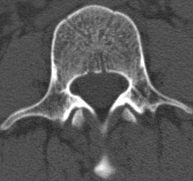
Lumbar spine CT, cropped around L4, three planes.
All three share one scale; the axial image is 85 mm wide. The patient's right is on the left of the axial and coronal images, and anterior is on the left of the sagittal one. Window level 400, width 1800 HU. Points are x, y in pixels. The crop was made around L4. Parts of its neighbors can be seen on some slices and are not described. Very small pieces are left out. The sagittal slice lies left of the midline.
Image 1, axial, parts of L4: vertebral body of L4 at (93, 39); right pedicle of L4 at (59, 85); left pedicle of L4 at (139, 80); right transverse process of L4 at (35, 110); left transverse process of L4 at (161, 99); right superior articular process of L4 at (61, 120); right lamina and pars region of L4 at (60, 106); left lamina and pars region of L4 at (138, 100).
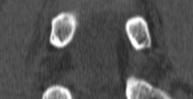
Image 2, coronal, parts of L4: vertebral body of L4 at (75, 14); right pedicle of L4 at (62, 28); left pedicle of L4 at (137, 30).
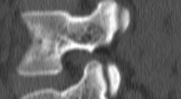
Image 3, sagittal, parts of L4: vertebral body of L4 at (49, 30); left pedicle of L4 at (79, 37); left superior articular process of L4 at (105, 14); left lamina and pars region of L4 at (97, 39); left inferior articular process of L4 at (114, 75).
Widths on image 1: right pedicle about 9 mm, left pedicle about 10 mm. On image 1 the pedicles lie about 24 mm apart.